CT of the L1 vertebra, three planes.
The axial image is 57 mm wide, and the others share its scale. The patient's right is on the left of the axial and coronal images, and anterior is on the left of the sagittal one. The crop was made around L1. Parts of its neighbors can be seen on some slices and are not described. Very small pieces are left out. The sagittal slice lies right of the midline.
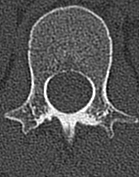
Image 1, axial, parts of L1: the vertebral body, both pedicles, both transverse processes, both superior articular processes, both laminae with the pars regions and the spinous process.
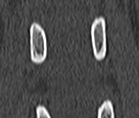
Image 2, coronal, parts of L1: both pedicles.
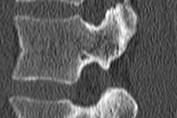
Image 3, sagittal, parts of L1: the vertebral body, the right pedicle, the right superior articular process, the right lamina and pars region and the right inferior articular process.
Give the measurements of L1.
Width of the right pedicle on image 1: about 7 mm. The bony canal measures about 16 mm from front to back in the midline.